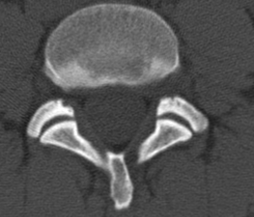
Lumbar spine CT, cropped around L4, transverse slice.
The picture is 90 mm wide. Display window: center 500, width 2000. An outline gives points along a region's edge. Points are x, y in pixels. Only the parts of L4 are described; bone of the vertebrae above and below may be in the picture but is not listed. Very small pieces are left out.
Of L4, the slice shows the vertebral body, both laminae, both inferior articular processes and the spinous process.
Position of the vertebral body of L4: outline 102,1 140,4 161,14 179,36 180,72 137,87 56,86 41,70 49,33 71,11.
Right lamina of L4: outline 78,126 81,134 103,155 108,150 118,152 119,168 95,166 67,151.
The left lamina of L4 appears in 2 pieces: outline 118,152 125,154 128,168 119,168; outline 155,129 168,149 153,159 139,164 137,162 138,147.
Position of the right inferior articular process of L4: outline 63,119 75,119 78,122 67,149 41,145 41,133 49,125.
The left inferior articular process of L4 is at outline 158,118 172,118 185,124 192,131 192,139 167,148 154,129.
Position of the spinous process of L4: outline 98,166 128,168 130,170 134,182 134,199 129,208 120,211 114,208 109,197 110,178 103,169.